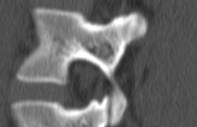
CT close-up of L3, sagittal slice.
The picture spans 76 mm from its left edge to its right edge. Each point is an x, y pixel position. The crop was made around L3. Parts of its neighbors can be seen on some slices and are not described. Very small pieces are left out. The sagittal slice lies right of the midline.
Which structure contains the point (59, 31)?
The vertebral body of L3.
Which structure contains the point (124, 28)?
The right superior articular process of L3.
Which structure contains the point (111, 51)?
The right lamina and pars region of L3.
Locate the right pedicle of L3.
(88, 50).
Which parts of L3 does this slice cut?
The vertebral body, the right pedicle, the right superior articular process, the right lamina and pars region and the right inferior articular process.